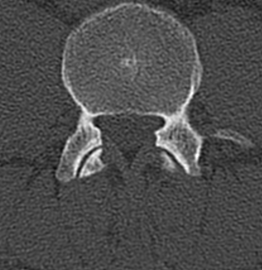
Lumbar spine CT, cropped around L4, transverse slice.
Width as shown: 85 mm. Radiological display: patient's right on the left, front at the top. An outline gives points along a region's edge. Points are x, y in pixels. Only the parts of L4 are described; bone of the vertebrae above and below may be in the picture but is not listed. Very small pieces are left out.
The vertebral body of L4 is at outline (119, 0) (164, 6) (195, 33) (204, 81) (188, 110) (93, 120) (69, 98) (58, 69) (64, 37) (91, 12).
The right pedicle of L4 is at outline (80, 114) (91, 116) (93, 118) (93, 122) (96, 126) (85, 129) (76, 129) (76, 123).
Left pedicle of L4: outline (173, 110) (188, 110) (193, 129) (164, 128) (164, 122) (158, 115).
The left transverse process of L4 is at outline (215, 130) (234, 130) (247, 136) (254, 146) (241, 148) (229, 141) (211, 138) (211, 133).
The right superior articular process of L4 is at outline (91, 126) (101, 129) (104, 142) (102, 147) (92, 150) (83, 159) (73, 181) (58, 182) (54, 172) (62, 151) (71, 144) (79, 131).
Position of the left superior articular process of L4: outline (161, 127) (172, 129) (189, 139) (200, 155) (203, 166) (201, 178) (188, 177) (171, 155) (155, 145) (155, 131).
Position of the right lamina and pars region of L4: outline (76, 129) (83, 129) (78, 133) (71, 145) (69, 145) (63, 150) (63, 145) (67, 136).
Position of the left lamina and pars region of L4: outline (194, 128) (205, 138) (201, 155) (187, 138) (172, 129).
The slice cuts L4 through the vertebral body, both pedicles, the left transverse process, both superior articular processes and both laminae with the pars regions. On this slice the left pedicle is about 8 mm wide.